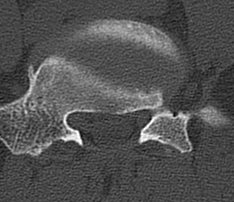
CT close-up of L5, 5 axial slices.
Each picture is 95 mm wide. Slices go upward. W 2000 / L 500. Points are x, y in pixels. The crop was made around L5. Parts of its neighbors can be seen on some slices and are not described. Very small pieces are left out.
Image 1, axial, parts of L5: vertebral body of L5 at (130, 33).
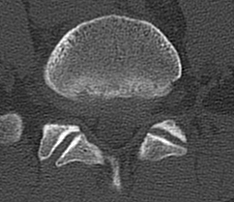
Image 2, axial, parts of L5: vertebral body of L5 at (112, 56); right lamina of L5 at (93, 155); left lamina of L5 at (146, 154); right inferior articular process of L5 at (78, 144); left inferior articular process of L5 at (160, 142); spinous process of L5 at (115, 185).
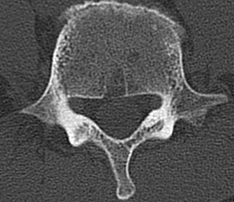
Image 3, axial, parts of L5: vertebral body of L5 at (107, 50); right pedicle of L5 at (54, 95); left pedicle of L5 at (181, 90); right transverse process of L5 at (32, 110); left transverse process of L5 at (199, 100); right lamina and pars region of L5 at (81, 130); left lamina and pars region of L5 at (159, 124); spinous process of L5 at (119, 159).
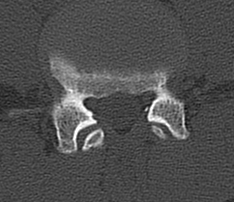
Image 4, axial, parts of L5: vertebral body of L5 at (96, 81); right pedicle of L5 at (65, 97); left pedicle of L5 at (162, 93); right transverse process of L5 at (11, 113); right superior articular process of L5 at (68, 129); left superior articular process of L5 at (172, 121); right lamina and pars region of L5 at (58, 113); left lamina and pars region of L5 at (177, 106).
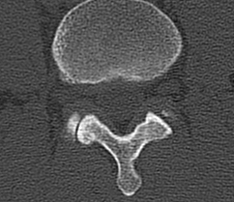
Image 5, axial, parts of L5: right superior articular process of L5 at (68, 132); left superior articular process of L5 at (166, 112).
Midline anteroposterior diameter of the bony canal: about 15 mm. The vertebral body measures about 57 mm across at its waist and 36 mm from front to back.